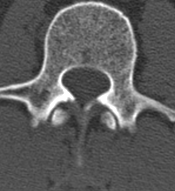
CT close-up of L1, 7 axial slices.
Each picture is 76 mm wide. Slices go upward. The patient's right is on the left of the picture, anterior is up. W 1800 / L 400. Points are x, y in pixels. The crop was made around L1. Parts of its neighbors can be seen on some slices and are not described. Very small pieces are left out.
Image 1, axial, parts of L1: right inferior articular process of L1 at (58, 117); left inferior articular process of L1 at (108, 119).
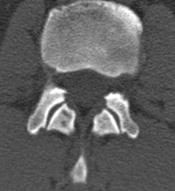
Image 2, axial, parts of L1: right lamina of L1 at (67, 127); left lamina of L1 at (99, 128); right inferior articular process of L1 at (55, 121); left inferior articular process of L1 at (110, 120); spinous process of L1 at (79, 172).
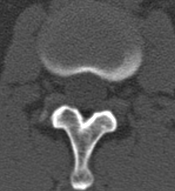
Image 3, axial, parts of L1: vertebral body of L1 at (132, 59); right lamina of L1 at (67, 118); left lamina of L1 at (102, 122); spinous process of L1 at (81, 178).
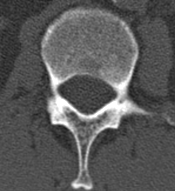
Image 4, axial, parts of L1: vertebral body of L1 at (93, 42); right pedicle of L1 at (54, 86); left pedicle of L1 at (121, 92); right lamina and pars region of L1 at (61, 112); left lamina and pars region of L1 at (109, 116); spinous process of L1 at (84, 142).
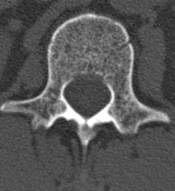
Image 5, axial, parts of L1: vertebral body of L1 at (89, 44); right pedicle of L1 at (53, 91); left pedicle of L1 at (119, 95); right transverse process of L1 at (24, 106); left transverse process of L1 at (148, 114); right lamina and pars region of L1 at (44, 113); left lamina and pars region of L1 at (124, 117); spinous process of L1 at (85, 138).
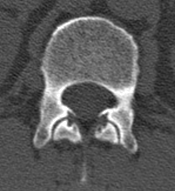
Image 6, axial, parts of L1: vertebral body of L1 at (92, 49); right pedicle of L1 at (51, 92); left pedicle of L1 at (125, 97); right superior articular process of L1 at (55, 111); left superior articular process of L1 at (118, 116); right lamina and pars region of L1 at (43, 104); left lamina and pars region of L1 at (129, 109).
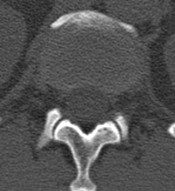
Image 7, axial, parts of L1: vertebral body of L1 at (93, 19); right superior articular process of L1 at (53, 116); left superior articular process of L1 at (121, 121).
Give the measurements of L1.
- Widths on image 5: right pedicle about 9 mm, left pedicle about 11 mm.
- The interpedicular distance on image 5 is about 19 mm.
- Midline anteroposterior diameter of the bony canal: about 16 mm.
- The vertebral body measures about 38 mm across at its waist and 28 mm from front to back.